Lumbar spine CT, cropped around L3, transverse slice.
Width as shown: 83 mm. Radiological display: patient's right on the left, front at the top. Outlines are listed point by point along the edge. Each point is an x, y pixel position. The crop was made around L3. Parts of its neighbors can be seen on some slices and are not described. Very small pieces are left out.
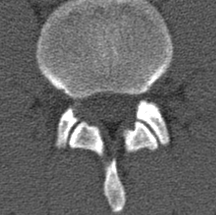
Of L3, the slice shows both laminae, both inferior articular processes and the spinous process.
The right lamina of L3 is at outline 88,125 98,126 101,130 104,140 104,153 101,156 78,148.
Position of the left lamina of L3: outline 134,128 144,149 136,153 127,153 122,133 126,129.
The right inferior articular process of L3 is at outline 80,122 85,122 88,125 78,148 71,149 68,144 70,134.
Left inferior articular process of L3: outline 135,122 146,125 157,137 159,148 155,152 144,149 134,128.
Spinous process of L3: outline 112,162 117,164 126,191 126,205 121,213 112,212 103,194 105,169.